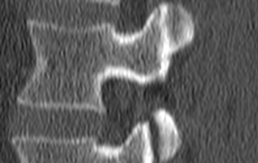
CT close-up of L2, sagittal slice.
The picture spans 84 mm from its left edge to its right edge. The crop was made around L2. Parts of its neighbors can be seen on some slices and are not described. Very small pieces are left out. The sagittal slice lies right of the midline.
Findings: Of L2, the slice shows the vertebral body, the right pedicle, the right superior articular process, the right lamina and pars region and the right inferior articular process.